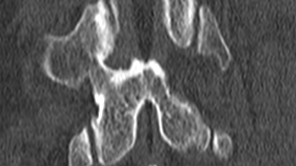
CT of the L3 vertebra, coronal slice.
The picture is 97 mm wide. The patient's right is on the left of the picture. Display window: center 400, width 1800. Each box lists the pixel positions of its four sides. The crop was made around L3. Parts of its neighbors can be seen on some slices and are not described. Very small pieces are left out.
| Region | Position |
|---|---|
| right transverse process of L3 | box left=39, top=34, right=67, bottom=82 |
| right superior articular process of L3 | box left=74, top=0, right=118, bottom=49 |
| left superior articular process of L3 | box left=196, top=4, right=224, bottom=56 |
| right lamina and pars region of L3 | box left=60, top=29, right=148, bottom=156 |
| left lamina and pars region of L3 | box left=148, top=58, right=204, bottom=151 |
| right inferior articular process of L3 | box left=90, top=116, right=124, bottom=165 |
| left inferior articular process of L3 | box left=181, top=121, right=211, bottom=152 |
Parts of L3 on this slice: the right transverse process, both superior articular processes, both laminae with the pars regions and both inferior articular processes.